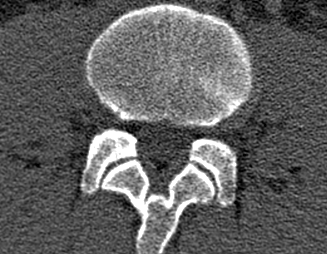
Lumbar spine CT, cropped around L4, transverse slice.
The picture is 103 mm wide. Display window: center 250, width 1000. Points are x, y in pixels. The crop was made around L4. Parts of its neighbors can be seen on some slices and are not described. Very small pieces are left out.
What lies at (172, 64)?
The vertebral body of L4.
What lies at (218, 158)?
The left superior articular process of L4.
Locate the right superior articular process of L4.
(109, 147).
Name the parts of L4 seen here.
The vertebral body and both superior articular processes.